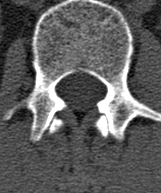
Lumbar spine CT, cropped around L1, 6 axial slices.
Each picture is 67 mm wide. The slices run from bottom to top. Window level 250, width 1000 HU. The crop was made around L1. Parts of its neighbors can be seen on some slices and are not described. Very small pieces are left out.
Image 1, axial, parts of L1: both inferior articular processes.
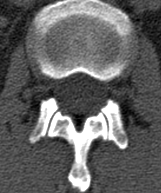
Image 2, axial, parts of L1: both laminae, both inferior articular processes and the spinous process.
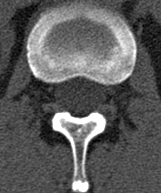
Image 3, axial, parts of L1: the vertebral body, both laminae and the spinous process.
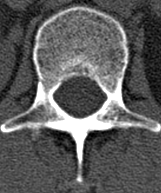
Image 4, axial, parts of L1: the vertebral body, both pedicles, both transverse processes, both laminae with the pars regions and the spinous process.
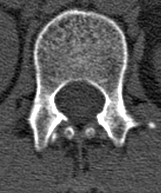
Image 5, axial, parts of L1: the vertebral body, both pedicles, both superior articular processes and both laminae with the pars regions.
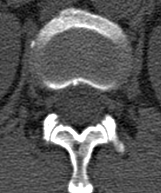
Image 6, axial, parts of L1: the vertebral body and both superior articular processes.
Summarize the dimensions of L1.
On image 5 the right pedicle is about 9 mm wide and the left pedicle about 8 mm. On image 5 the pedicles lie about 20 mm apart. Midline anteroposterior diameter of the bony canal: about 17 mm. The body is about 39 mm wide and 28 mm deep at mid-height.